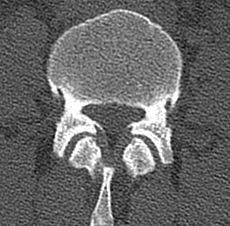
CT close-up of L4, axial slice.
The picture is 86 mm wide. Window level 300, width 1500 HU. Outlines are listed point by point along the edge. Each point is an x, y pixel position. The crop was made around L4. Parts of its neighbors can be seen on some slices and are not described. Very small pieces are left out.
Findings: The slice cuts L4 through the vertebral body, both pedicles, both superior articular processes and the left lamina and pars region.
The vertebral body of L4 is at outline 114,8 150,17 176,41 183,58 178,101 145,110 85,106 51,90 47,58 57,38 73,24.
Right pedicle of L4: outline 52,91 87,106 82,112 62,113 62,105 55,99.
Left pedicle of L4: outline 173,101 177,101 176,106 167,119 155,119 145,114 145,109 162,106.
Right superior articular process of L4: outline 82,112 97,121 101,127 97,129 97,133 94,135 78,135 70,144 65,156 62,159 57,158 52,152 57,122 64,117.
Position of the left superior articular process of L4: outline 146,116 171,130 175,159 172,165 163,166 160,163 157,152 148,139 131,133 128,125.
The left lamina and pars region of L4 is at outline 146,116 156,119 166,119 171,126 172,132 169,129 159,122.